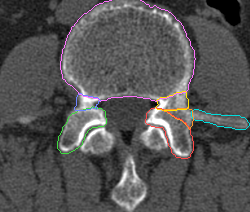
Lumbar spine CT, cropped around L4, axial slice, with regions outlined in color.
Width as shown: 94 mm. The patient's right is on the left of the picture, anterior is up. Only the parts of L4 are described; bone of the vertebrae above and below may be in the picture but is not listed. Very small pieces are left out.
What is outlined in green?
The right superior articular process of L4.
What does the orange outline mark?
The left lamina and pars region of L4.
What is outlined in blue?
The right pedicle of L4.
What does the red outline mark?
The left superior articular process of L4.
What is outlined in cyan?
The left transverse process of L4.
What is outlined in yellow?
The left pedicle of L4.
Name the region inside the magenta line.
The vertebral body of L4.